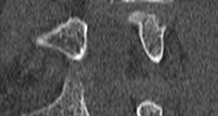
CT of the L3 vertebra, coronal slice.
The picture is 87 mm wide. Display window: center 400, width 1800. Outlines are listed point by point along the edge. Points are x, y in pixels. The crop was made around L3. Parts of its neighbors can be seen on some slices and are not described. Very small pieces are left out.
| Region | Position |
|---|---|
| vertebral body of L3 | outline 131,12 154,12 161,16 167,24 165,35 155,39 140,39 137,29 126,23 126,16 |
| right pedicle of L3 | outline 71,17 79,17 88,24 88,50 81,60 70,60 64,30 62,29 58,34 60,24 |
| left pedicle of L3 | outline 161,34 164,34 163,59 161,62 151,62 145,55 140,39 141,37 154,39 |
| right transverse process of L3 | outline 59,24 55,47 41,47 35,44 35,39 39,34 |
| right lamina and pars region of L3 | outline 61,29 64,29 67,37 68,56 70,59 54,48 |
Of L3, the slice shows the vertebral body, both pedicles, the right transverse process and the right lamina and pars region. Widths on this slice: right pedicle about 12 mm, left pedicle about 10 mm. On this slice the pedicles lie about 22 mm apart.